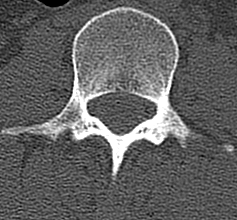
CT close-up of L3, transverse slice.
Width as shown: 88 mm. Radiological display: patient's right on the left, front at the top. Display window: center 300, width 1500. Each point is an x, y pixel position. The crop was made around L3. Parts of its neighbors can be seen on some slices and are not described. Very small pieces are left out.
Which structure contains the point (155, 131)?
The left lamina and pars region of L3.
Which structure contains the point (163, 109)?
The left pedicle of L3.
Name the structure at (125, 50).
The vertebral body of L3.
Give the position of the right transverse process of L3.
(44, 128).
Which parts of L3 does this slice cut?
The vertebral body, both pedicles, the right transverse process, both laminae with the pars regions and the spinous process.
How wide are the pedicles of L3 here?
Widths on this slice: right pedicle about 8 mm, left pedicle about 6 mm.